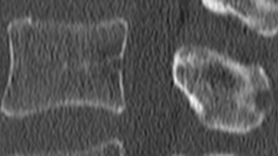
CT of the L4 vertebra, sagittal slice.
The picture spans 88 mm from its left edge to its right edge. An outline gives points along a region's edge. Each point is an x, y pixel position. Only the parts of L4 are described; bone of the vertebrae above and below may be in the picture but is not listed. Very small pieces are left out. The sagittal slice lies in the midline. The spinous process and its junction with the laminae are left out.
Findings: The slice cuts L4 through the vertebral body. The body is about 33 mm high at the front, 28 mm centrally and 31 mm at the back. Midline anteroposterior diameter of the bony canal: about 15 mm.
Vertebral body of L4: outline 24,15 42,21 128,18 131,28 123,63 127,112 111,116 101,110 49,110 28,119 2,116 8,70 5,27 11,18.